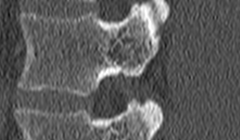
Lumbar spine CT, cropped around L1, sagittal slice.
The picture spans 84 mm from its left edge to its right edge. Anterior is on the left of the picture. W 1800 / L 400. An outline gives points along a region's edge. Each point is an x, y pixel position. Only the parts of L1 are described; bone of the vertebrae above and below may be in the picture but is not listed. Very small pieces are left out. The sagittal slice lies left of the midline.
- Parts of L1 on this slice: the vertebral body, the left pedicle, the left superior articular process and the left lamina and pars region.
Vertebral body of L1: outline 90,12 103,20 99,46 103,79 98,89 90,96 20,90 16,82 24,55 21,13 77,16.
Position of the left pedicle of L1: outline 103,22 123,22 123,69 118,76 101,76 99,45.
The left superior articular process of L1 is at outline 149,2 160,20 159,44 154,39 138,39 125,34 125,19 132,6.
Position of the left lamina and pars region of L1: outline 125,21 125,33 128,37 155,39 159,44 157,55 141,76 124,76 122,74.